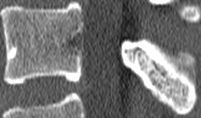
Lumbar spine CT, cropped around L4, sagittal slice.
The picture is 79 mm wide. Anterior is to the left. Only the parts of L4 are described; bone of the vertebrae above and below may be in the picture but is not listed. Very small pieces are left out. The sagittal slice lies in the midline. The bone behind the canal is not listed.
Findings: Of L4, the slice shows the vertebral body. The bony canal measures about 16 mm from front to back in the midline.